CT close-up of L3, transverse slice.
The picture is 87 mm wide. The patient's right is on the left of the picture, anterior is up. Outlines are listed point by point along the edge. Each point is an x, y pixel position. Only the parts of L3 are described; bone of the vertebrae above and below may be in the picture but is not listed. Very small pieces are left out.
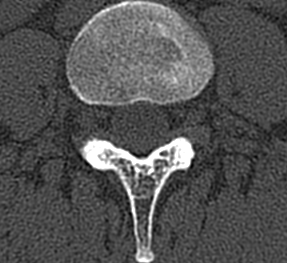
The slice cuts L3 through the vertebral body, both laminae and the spinous process.
{"vertebral body of L3": "outline (121, 0) (169, 3) (200, 29) (216, 74) (199, 98) (117, 110) (73, 98) (63, 53) (89, 15)", "right lamina of L3": "outline (91, 138) (109, 140) (140, 157) (141, 185) (122, 185) (114, 172) (93, 169) (80, 151)", "left lamina of L3": "outline (180, 136) (195, 149) (191, 167) (176, 172) (164, 185) (141, 185) (140, 157)", "spinous process of L3": "outline (123, 185) (164, 185) (154, 217) (153, 262) (135, 261) (132, 222)"}